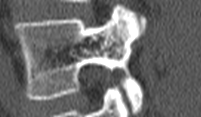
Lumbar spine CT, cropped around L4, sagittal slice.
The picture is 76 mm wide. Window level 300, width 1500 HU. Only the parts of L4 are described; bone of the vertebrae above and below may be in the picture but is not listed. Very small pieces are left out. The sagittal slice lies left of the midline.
Findings: Parts of L4 on this slice: the vertebral body, the left pedicle, the left superior articular process, the left lamina and pars region and the left inferior articular process.